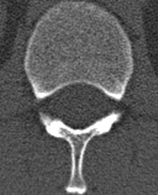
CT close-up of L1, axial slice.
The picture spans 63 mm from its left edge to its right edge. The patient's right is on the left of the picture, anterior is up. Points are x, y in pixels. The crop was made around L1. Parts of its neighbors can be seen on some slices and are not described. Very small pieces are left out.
The slice cuts L1 through the vertebral body, both pedicles, both laminae with the pars regions and the spinous process.
The vertebral body of L1 is at (74, 42).
The right pedicle of L1 is at (39, 96).
Position of the left pedicle of L1: (119, 95).
The right lamina and pars region of L1 is at (55, 127).
Position of the left lamina and pars region of L1: (103, 125).
The spinous process of L1 is at (76, 185).